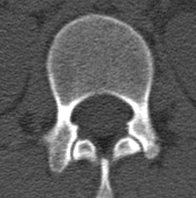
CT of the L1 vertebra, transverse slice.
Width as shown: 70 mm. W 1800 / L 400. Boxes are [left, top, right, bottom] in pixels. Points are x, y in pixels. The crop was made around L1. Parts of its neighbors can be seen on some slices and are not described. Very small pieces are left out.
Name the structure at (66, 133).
The right superior articular process of L1.
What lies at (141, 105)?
The left pedicle of L1.
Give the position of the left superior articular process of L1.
Box [127, 116, 159, 160].
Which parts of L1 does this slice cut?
The vertebral body, the left pedicle, both superior articular processes and both laminae with the pars regions.